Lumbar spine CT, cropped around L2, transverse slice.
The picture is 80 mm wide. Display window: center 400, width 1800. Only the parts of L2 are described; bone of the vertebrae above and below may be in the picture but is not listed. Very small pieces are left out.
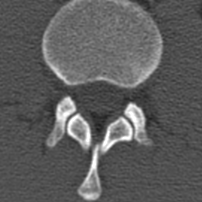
Of L2, the slice shows both laminae, both inferior articular processes and the spinous process.